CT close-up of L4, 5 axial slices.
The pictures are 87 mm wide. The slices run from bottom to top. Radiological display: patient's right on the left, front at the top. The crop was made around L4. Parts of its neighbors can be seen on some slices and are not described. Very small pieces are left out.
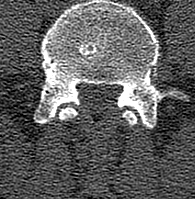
Image 1, axial, parts of L4: both inferior articular processes.
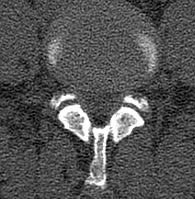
Image 2, axial, parts of L4: the vertebral body, both laminae, both inferior articular processes and the spinous process.
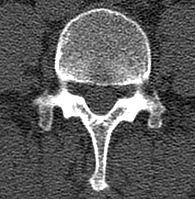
Image 3, axial, parts of L4: the vertebral body, both pedicles, both laminae with the pars regions and the spinous process.
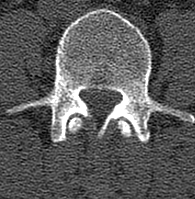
Image 4, axial, parts of L4: the vertebral body, both pedicles, both transverse processes, both superior articular processes and both laminae with the pars regions.
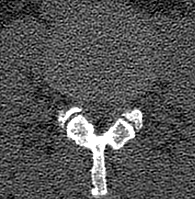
Image 5, axial, parts of L4: both superior articular processes.
- Width of the left pedicle on image 4: about 13 mm.
- The vertebral body measures about 44 mm across at its waist and 35 mm from front to back.